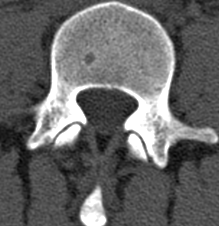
Lumbar spine CT, cropped around L4, axial slice.
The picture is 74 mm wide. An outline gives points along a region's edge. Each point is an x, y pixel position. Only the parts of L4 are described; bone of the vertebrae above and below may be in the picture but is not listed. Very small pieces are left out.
Findings: Of L4, the slice shows the vertebral body, both pedicles, both transverse processes, both superior articular processes and both laminae with the pars regions. On this slice the right pedicle is about 9 mm wide and the left pedicle about 10 mm.
Vertebral body of L4: outline 105,1 130,4 163,25 177,59 170,88 132,96 81,91 51,78 57,29 72,14.
The right pedicle of L4 is at outline 51,78 81,90 76,98 79,107 69,105 40,107 39,104 49,91.
The left pedicle of L4 is at outline 166,88 170,88 169,102 174,118 135,114 138,104 133,94.
The right transverse process of L4 is at outline 39,105 40,112 36,119 26,113 23,115 9,113 15,109 28,109.
Left transverse process of L4: outline 175,119 188,125 216,130 218,142 208,145 179,139 175,131.
Right superior articular process of L4: outline 64,110 71,110 78,117 78,123 66,127 49,144 35,150 28,149 26,141 37,124.
Left superior articular process of L4: outline 131,114 149,120 164,136 169,147 169,160 164,168 154,165 143,140 128,130 128,117.
Position of the right lamina and pars region of L4: outline 44,105 80,106 87,116 87,124 78,123 78,118 70,110 65,110 43,120 36,126 35,119 40,107.
Left lamina and pars region of L4: outline 134,112 140,116 174,118 175,130 179,140 169,148 162,134 148,120 135,116.